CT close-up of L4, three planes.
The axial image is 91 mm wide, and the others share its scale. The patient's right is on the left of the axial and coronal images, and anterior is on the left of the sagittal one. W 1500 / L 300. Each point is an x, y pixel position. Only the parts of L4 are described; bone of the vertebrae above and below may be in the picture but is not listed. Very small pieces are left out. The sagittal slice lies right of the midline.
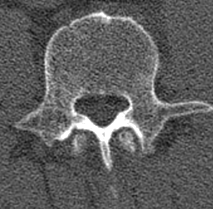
Image 1, axial, parts of L4: vertebral body of L4 at (98, 54); right pedicle of L4 at (54, 102); left pedicle of L4 at (147, 101); right transverse process of L4 at (29, 122); left transverse process of L4 at (189, 106); left superior articular process of L4 at (146, 135); right lamina and pars region of L4 at (52, 127); left lamina and pars region of L4 at (157, 120); spinous process of L4 at (106, 156).
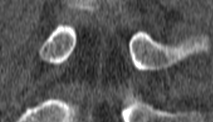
Image 2, coronal, parts of L4: right pedicle of L4 at (56, 49); left pedicle of L4 at (145, 53); left transverse process of L4 at (199, 43).
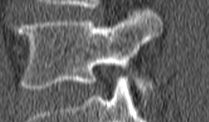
Image 3, sagittal, parts of L4: vertebral body of L4 at (59, 51); right pedicle of L4 at (102, 48); right superior articular process of L4 at (142, 25); right lamina and pars region of L4 at (124, 52); right inferior articular process of L4 at (143, 87).
On image 1 the right pedicle is about 14 mm wide and the left pedicle about 13 mm. On image 1 the pedicles lie about 22 mm apart.